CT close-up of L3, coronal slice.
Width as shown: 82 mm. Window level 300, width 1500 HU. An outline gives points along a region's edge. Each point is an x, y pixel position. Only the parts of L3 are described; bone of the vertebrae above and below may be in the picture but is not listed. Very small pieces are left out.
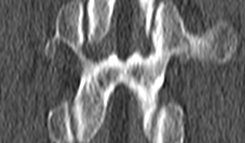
The slice cuts L3 through the left transverse process, both superior articular processes, both laminae with the pars regions and both inferior articular processes.
{"left transverse process of L3": "outline (222, 22) (238, 34) (237, 55) (223, 64) (203, 64) (196, 58) (194, 36)", "right superior articular process of L3": "outline (73, 0) (82, 0) (85, 8) (85, 42) (79, 51) (54, 35) (58, 10)", "left superior articular process of L3": "outline (169, 0) (177, 5) (184, 26) (172, 44) (160, 47) (152, 44) (151, 41) (155, 11) (158, 3)", "right lamina and pars region of L3": "outline (111, 52) (122, 59) (122, 85) (110, 98) (106, 120) (99, 130) (90, 109) (84, 104) (73, 103) (81, 73) (79, 55) (97, 62)", "left lamina and pars region of L3": "outline (184, 24) (194, 35) (196, 60) (183, 61) (174, 57) (170, 61) (157, 106) (150, 109) (142, 118) (136, 97) (122, 85) (122, 59) (135, 50) (147, 56) (152, 50) (152, 44) (168, 46) (179, 35)", "right inferior articular process of L3": "outline (72, 103) (88, 106) (96, 120) (99, 131) (91, 142) (79, 142) (76, 140)", "left inferior articular process of L3": "outline (154, 106) (158, 106) (158, 111) (153, 130) (150, 137) (146, 137) (142, 133) (141, 120) (144, 114)"}